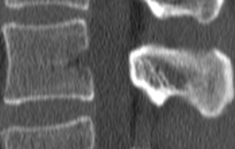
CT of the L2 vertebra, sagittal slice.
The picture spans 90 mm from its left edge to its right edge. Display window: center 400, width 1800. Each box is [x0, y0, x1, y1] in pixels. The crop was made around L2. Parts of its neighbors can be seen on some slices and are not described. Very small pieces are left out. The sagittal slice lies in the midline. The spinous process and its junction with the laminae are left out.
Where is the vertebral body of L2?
Box [1, 16, 96, 106].
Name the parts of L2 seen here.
The vertebral body.
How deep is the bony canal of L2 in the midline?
The bony canal measures about 14 mm from front to back in the midline.